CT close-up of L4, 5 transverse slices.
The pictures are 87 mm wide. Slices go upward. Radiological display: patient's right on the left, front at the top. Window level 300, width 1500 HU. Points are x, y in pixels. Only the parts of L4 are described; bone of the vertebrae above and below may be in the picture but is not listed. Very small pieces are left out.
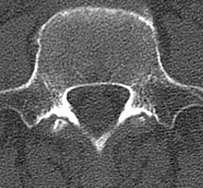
Image 1, axial, parts of L4: right inferior articular process of L4 at (59, 124); left inferior articular process of L4 at (136, 121).
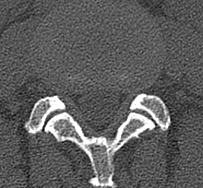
Image 2, axial, parts of L4: right lamina of L4 at (75, 134); left lamina of L4 at (125, 133); right inferior articular process of L4 at (57, 125); left inferior articular process of L4 at (140, 123); spinous process of L4 at (101, 160).
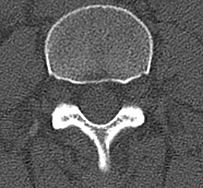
Image 3, axial, parts of L4: vertebral body of L4 at (98, 43); right lamina of L4 at (64, 115); left lamina of L4 at (129, 116); spinous process of L4 at (103, 150).
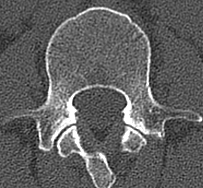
Image 4, axial, parts of L4: vertebral body of L4 at (100, 47); right pedicle of L4 at (55, 96); left pedicle of L4 at (140, 96); right transverse process of L4 at (34, 113); left transverse process of L4 at (165, 113); right superior articular process of L4 at (50, 124); left superior articular process of L4 at (139, 119); right lamina and pars region of L4 at (45, 109); left lamina and pars region of L4 at (152, 110).
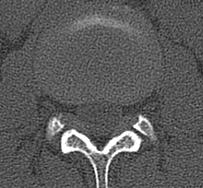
Image 5, axial, parts of L4: vertebral body of L4 at (91, 20); right superior articular process of L4 at (55, 125); left superior articular process of L4 at (143, 124).
Summary: Widths on image 4: right pedicle about 11 mm, left pedicle about 12 mm. On image 4 the pedicles lie about 22 mm apart. The body is about 45 mm wide and 33 mm deep at mid-height.